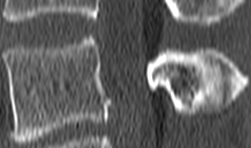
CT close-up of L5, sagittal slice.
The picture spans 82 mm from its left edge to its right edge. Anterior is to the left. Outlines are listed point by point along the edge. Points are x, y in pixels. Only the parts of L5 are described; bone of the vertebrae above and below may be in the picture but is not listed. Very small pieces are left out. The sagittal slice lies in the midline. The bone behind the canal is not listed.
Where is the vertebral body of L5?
Outline (74, 35) (93, 35) (104, 45) (102, 77) (112, 100) (109, 123) (76, 123) (73, 128) (54, 128) (38, 142) (14, 142) (9, 137) (13, 116) (1, 49) (4, 44) (70, 44).